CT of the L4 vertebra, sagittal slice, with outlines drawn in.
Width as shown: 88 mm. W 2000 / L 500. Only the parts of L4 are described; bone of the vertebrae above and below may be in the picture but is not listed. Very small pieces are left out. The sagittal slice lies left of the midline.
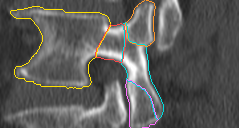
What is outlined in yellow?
The vertebral body of L4.
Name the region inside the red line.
The left pedicle of L4.
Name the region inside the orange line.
The left superior articular process of L4.
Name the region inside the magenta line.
The left inferior articular process of L4.
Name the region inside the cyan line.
The left lamina and pars region of L4.